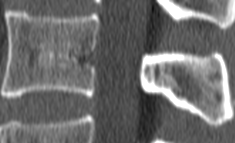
Lumbar spine CT, cropped around L2, sagittal slice.
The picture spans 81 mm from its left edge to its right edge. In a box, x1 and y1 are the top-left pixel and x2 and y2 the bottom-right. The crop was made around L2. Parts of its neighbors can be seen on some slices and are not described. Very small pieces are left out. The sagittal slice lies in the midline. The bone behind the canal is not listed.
Of L2, the slice shows the vertebral body. The body is about 30 mm high at the front, 26 mm centrally and 29 mm at the back. The bony canal measures about 15 mm from front to back in the midline.
The vertebral body of L2 is at box x1=0 y1=11 x2=101 y2=98.